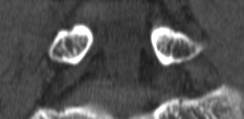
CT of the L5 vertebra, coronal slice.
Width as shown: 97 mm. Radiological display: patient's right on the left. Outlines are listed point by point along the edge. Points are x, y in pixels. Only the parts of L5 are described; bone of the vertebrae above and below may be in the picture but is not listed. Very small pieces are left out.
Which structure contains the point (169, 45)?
The left pedicle of L5.
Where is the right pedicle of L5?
Outline 74,24 87,24 88,33 93,36 85,60 78,67 49,60 46,50 51,39 59,29 70,29.